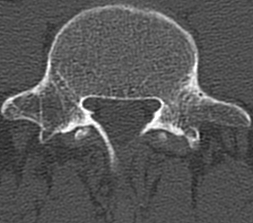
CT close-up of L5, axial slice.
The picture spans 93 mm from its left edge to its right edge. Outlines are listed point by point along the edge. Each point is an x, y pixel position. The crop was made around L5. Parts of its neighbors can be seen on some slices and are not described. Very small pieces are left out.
Of L5, the slice shows the vertebral body, both pedicles, both transverse processes, both superior articular processes, both laminae with the pars regions and the spinous process.
Vertebral body of L5: outline (116, 1) (146, 6) (183, 25) (197, 41) (200, 80) (157, 100) (110, 101) (88, 98) (43, 75) (59, 28) (83, 8).
The right pedicle of L5 is at outline (44, 75) (88, 97) (82, 105) (43, 105) (44, 86) (39, 83).
Left pedicle of L5: outline (200, 80) (203, 91) (200, 111) (156, 111) (160, 105) (157, 99).
Right transverse process of L5: outline (39, 84) (44, 87) (44, 108) (39, 114) (18, 121) (7, 121) (2, 118) (0, 113) (2, 102) (15, 93).
The left transverse process of L5 is at outline (203, 92) (217, 100) (227, 100) (245, 108) (252, 120) (250, 128) (223, 127) (204, 117) (201, 114).
Right superior articular process of L5: outline (78, 109) (89, 109) (92, 112) (91, 124) (51, 137) (58, 122).
Left superior articular process of L5: outline (161, 115) (186, 119) (200, 135) (201, 146) (194, 150) (185, 139) (167, 130) (154, 129) (156, 120).
The right lamina and pars region of L5 appears in 2 pieces: outline (44, 105) (83, 105) (85, 109) (76, 110) (63, 118) (52, 134) (51, 136) (54, 136) (42, 144) (39, 142) (39, 127) (26, 118) (38, 114); outline (92, 118) (97, 120) (105, 128) (106, 131) (108, 133) (110, 137) (110, 140) (116, 152) (115, 155) (108, 155) (108, 153) (107, 152) (107, 149) (104, 144) (104, 142) (102, 139) (102, 137) (100, 135) (100, 134) (91, 125) (90, 125) (91, 123).
The left lamina and pars region of L5 is at outline (201, 110) (201, 113) (205, 117) (210, 118) (211, 121) (206, 122) (202, 126) (199, 134) (196, 130) (185, 119) (180, 117) (162, 115) (156, 121) (154, 129) (149, 130) (144, 135) (138, 137) (141, 130) (151, 120) (153, 113) (156, 111).
Spinous process of L5: outline (116, 154) (118, 155) (122, 167) (122, 176) (120, 178) (113, 173) (108, 155).